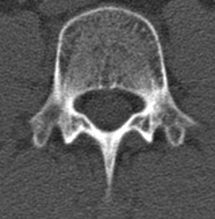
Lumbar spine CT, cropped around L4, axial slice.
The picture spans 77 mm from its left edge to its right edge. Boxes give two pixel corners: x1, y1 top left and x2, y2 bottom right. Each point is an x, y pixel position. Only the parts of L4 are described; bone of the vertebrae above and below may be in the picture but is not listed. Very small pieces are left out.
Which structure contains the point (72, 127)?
The right lamina and pars region of L4.
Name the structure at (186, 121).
The left transverse process of L4.
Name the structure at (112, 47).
The vertebral body of L4.
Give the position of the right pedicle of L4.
Box x1=34 y1=80 x2=93 y2=115.
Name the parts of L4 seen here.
The vertebral body, both pedicles, the left transverse process, both laminae with the pars regions and the spinous process.
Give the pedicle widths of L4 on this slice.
Widths on this slice: right pedicle about 9 mm, left pedicle about 11 mm.